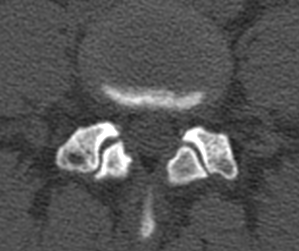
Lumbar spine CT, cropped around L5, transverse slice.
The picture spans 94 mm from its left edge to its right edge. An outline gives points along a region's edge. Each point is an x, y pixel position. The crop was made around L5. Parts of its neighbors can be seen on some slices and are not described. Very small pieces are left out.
Parts of L5 on this slice: the vertebral body and both superior articular processes.
Vertebral body of L5: outline 103,82 203,90 206,97 201,104 184,112 143,112 108,100 102,92.
Position of the right superior articular process of L5: outline 96,121 117,121 124,130 104,143 98,169 82,175 58,169 57,147 79,127.
The left superior articular process of L5 is at outline 191,125 229,133 241,168 240,179 226,181 204,169 198,151 192,144 183,142 183,133.